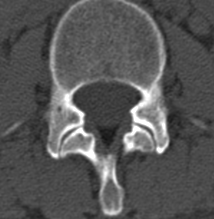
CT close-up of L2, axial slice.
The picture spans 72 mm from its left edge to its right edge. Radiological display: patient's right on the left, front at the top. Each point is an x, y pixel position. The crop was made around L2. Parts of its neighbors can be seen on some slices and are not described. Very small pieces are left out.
Of L2, the slice shows both laminae, both inferior articular processes and the spinous process.
The right lamina of L2 is at (88, 147).
Left lamina of L2: (130, 146).
The right inferior articular process of L2 is at (72, 141).
The left inferior articular process of L2 is at (145, 142).
Spinous process of L2: (111, 195).